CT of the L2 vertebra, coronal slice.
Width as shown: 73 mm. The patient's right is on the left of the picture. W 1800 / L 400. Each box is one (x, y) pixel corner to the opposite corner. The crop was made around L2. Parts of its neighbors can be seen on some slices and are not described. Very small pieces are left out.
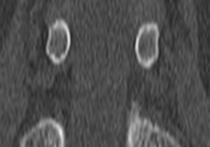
Position of the right pedicle of L2: box (46, 20) to (71, 68).
The left pedicle of L2 is at box (135, 23) to (160, 68).
Parts of L2 on this slice: both pedicles.